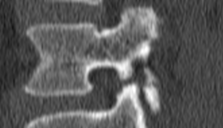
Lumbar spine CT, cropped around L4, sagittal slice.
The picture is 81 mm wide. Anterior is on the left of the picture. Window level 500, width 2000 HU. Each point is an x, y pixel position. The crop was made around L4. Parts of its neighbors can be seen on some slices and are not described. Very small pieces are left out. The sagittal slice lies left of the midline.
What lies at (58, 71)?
The vertebral body of L4.
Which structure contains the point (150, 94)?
The left inferior articular process of L4.
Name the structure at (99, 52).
The left pedicle of L4.
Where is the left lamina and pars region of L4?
(127, 54).